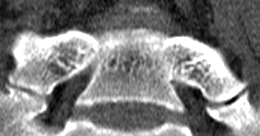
Lumbar spine CT, cropped around L5, coronal slice.
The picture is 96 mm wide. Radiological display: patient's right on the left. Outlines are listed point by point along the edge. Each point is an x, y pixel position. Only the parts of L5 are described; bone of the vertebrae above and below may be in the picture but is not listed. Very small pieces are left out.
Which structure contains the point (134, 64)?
The vertebral body of L5.
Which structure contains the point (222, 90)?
The left lamina and pars region of L5.
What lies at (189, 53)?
The left pedicle of L5.
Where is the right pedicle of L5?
Outline (61, 32) (89, 34) (93, 45) (90, 63) (71, 80) (48, 85) (47, 70) (54, 40).
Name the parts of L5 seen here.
The vertebral body, both pedicles, both transverse processes and both laminae with the pars regions.